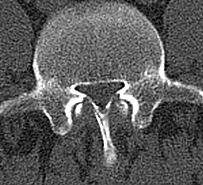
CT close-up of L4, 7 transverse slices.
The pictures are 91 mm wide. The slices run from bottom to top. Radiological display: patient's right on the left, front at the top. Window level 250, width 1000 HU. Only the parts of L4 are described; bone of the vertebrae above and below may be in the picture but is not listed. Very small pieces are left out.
Image 1, axial, parts of L4: both inferior articular processes.
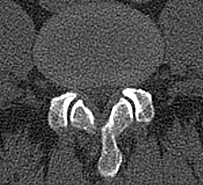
Image 2, axial, parts of L4: both laminae, both inferior articular processes and the spinous process.
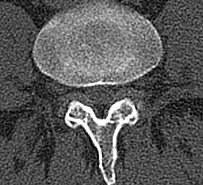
Image 3, axial, parts of L4: the vertebral body, both laminae and the spinous process.
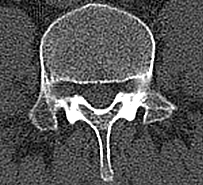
Image 4, axial, parts of L4: the vertebral body, both pedicles, both transverse processes, both laminae with the pars regions and the spinous process.
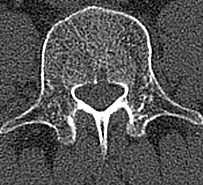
Image 5, axial, parts of L4: the vertebral body, both pedicles, both transverse processes, both superior articular processes, both laminae with the pars regions and the spinous process.
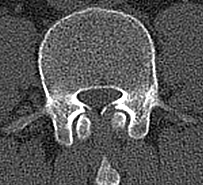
Image 6, axial, parts of L4: the vertebral body, both pedicles, both transverse processes, both superior articular processes and both laminae with the pars regions.
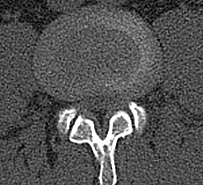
Image 7, axial, parts of L4: the vertebral body and both superior articular processes.
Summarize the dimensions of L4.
On image 5 the right pedicle is about 16 mm wide. The bony canal measures about 11 mm from front to back in the midline. The body is about 51 mm wide and 35 mm deep at mid-height.